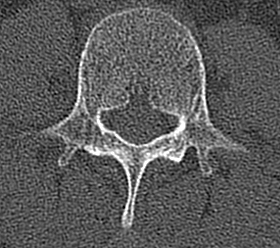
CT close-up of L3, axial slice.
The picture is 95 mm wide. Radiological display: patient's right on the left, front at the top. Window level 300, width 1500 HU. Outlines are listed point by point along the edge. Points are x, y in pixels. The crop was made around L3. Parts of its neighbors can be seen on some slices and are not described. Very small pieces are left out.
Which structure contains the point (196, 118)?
The left pedicle of L3.
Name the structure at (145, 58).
The vertebral body of L3.
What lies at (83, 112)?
The right pedicle of L3.
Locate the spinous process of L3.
Outline (125, 168) (144, 171) (144, 176) (133, 224) (129, 231) (123, 233) (120, 215) (125, 201).
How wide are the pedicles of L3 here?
On this slice the right pedicle is about 10 mm wide and the left pedicle about 11 mm.